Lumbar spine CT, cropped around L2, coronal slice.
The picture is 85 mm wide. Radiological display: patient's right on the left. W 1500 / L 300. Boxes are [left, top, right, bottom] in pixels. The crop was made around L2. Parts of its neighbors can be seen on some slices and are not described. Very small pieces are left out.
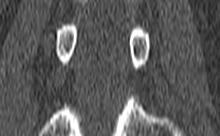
The slice cuts L2 through both pedicles. Widths on this slice: right pedicle about 9 mm, left pedicle about 9 mm. The interpedicular distance on this slice is about 21 mm.
Right pedicle of L2: box [56, 22, 78, 65].
Position of the left pedicle of L2: box [129, 25, 151, 68].